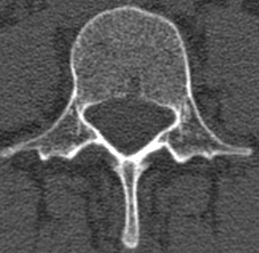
CT of the L4 vertebra, transverse slice.
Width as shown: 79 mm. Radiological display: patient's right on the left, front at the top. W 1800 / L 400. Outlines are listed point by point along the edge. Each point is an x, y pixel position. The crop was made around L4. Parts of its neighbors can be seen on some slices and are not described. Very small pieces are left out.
{"vertebral body of L4": "outline 124,3 172,19 188,44 194,86 164,106 130,99 99,105 70,88 77,30 99,10", "right pedicle of L4": "outline 71,88 84,97 99,103 86,111 86,118 96,129 49,131 49,126 65,107", "left pedicle of L4": "outline 191,83 199,110 212,134 161,132 173,118 172,113 160,105 173,100", "right transverse process of L4": "outline 39,134 44,135 44,143 38,153 27,151 12,158 0,156 1,149 5,146", "left transverse process of L4": "outline 212,132 228,142 251,147 254,155 246,159 217,156", "right lamina and pars region of L4": "outline 67,129 99,129 114,145 126,153 131,153 131,181 122,183 119,181 112,168 113,159 99,147 87,148 70,161 53,158 42,163 36,153 44,142 42,133 46,130", "left lamina and pars region of L4": "outline 158,132 212,134 217,156 212,161 198,157 185,164 175,164 169,154 162,150 148,158 147,170 139,182 131,182 131,153", "spinous process of L4": "outline 130,181 139,182 139,214 142,228 139,248 131,252 121,244 124,227 122,183"}
Parts of L4 on this slice: the vertebral body, both pedicles, both transverse processes, both laminae with the pars regions and the spinous process. The interpedicular distance on this slice is about 25 mm.